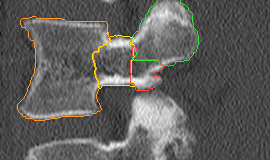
CT of the L4 vertebra, sagittal slice, with regions outlined in color.
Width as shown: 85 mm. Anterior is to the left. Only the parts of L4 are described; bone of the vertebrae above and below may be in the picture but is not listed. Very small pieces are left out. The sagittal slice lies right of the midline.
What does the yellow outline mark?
The right pedicle of L4.
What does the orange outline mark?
The vertebral body of L4.
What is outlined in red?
The right lamina and pars region of L4.
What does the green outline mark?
The right superior articular process of L4.